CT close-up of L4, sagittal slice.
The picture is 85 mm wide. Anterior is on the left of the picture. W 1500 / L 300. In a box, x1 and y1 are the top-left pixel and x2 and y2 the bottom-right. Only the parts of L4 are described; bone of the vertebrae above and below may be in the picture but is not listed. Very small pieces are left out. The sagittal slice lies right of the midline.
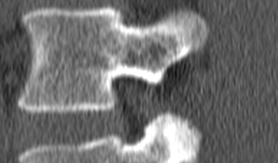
- Of L4, the slice shows the vertebral body, the right pedicle, the right superior articular process and the right lamina and pars region.
Vertebral body of L4: box x1=16 y1=5 x2=127 y2=113.
Right pedicle of L4: box x1=116 y1=24 x2=147 y2=81.
Right superior articular process of L4: box x1=157 y1=10 x2=209 y2=58.
Position of the right lamina and pars region of L4: box x1=145 y1=23 x2=183 y2=84.